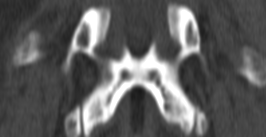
CT close-up of L3, coronal slice.
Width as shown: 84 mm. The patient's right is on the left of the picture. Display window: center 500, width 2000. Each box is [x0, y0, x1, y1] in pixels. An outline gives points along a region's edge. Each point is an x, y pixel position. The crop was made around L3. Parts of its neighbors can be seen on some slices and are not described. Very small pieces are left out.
Of L3, the slice shows both transverse processes, both superior articular processes, both laminae with the pars regions and both inferior articular processes.
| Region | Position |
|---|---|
| right transverse process of L3 | box [10, 30, 44, 66] |
| left transverse process of L3 | box [238, 46, 265, 88] |
| right superior articular process of L3 | box [76, 5, 103, 44] |
| left superior articular process of L3 | box [172, 5, 200, 40] |
| right lamina and pars region of L3 | outline 74,30 84,42 99,44 98,59 94,60 84,53 78,53 73,59 70,71 64,72 62,62; box [88, 47, 137, 123] |
| left lamina and pars region of L3 | outline 200,34 206,66 201,58 195,54 181,64 178,72 186,93 185,97 178,97 175,100 172,119 166,123 158,113 151,95 137,86 137,58 146,53 152,43 157,43 158,54 171,62 178,54 176,37 180,40 192,40 |
| right inferior articular process of L3 | box [80, 96, 103, 136] |
| left inferior articular process of L3 | box [170, 94, 196, 135] |